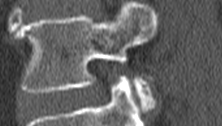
Lumbar spine CT, cropped around L4, sagittal slice.
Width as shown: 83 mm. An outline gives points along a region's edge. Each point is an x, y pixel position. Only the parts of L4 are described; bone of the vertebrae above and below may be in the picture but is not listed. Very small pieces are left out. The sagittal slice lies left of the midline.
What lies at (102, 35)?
The left pedicle of L4.
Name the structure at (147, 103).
The left inferior articular process of L4.
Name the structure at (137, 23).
The left superior articular process of L4.
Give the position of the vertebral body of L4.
Outline 12,12 23,12 23,23 31,22 25,18 89,15 95,28 91,31 93,56 87,66 96,79 102,80 62,93 21,93 19,78 32,58 32,44 8,36 6,22.